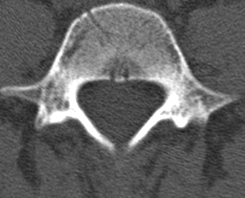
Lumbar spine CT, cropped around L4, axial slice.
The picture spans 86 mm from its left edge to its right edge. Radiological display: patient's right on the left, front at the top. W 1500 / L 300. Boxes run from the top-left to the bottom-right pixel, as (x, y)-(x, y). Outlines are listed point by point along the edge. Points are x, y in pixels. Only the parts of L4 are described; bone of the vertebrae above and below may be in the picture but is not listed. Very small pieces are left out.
Parts of L4 on this slice: the vertebral body, both pedicles, both transverse processes and both laminae with the pars regions. On this slice the right pedicle is about 13 mm wide and the left pedicle about 11 mm.
The vertebral body of L4 is at box (52, 2)-(189, 83).
Position of the right pedicle of L4: box (38, 65)-(85, 100).
Position of the left pedicle of L4: box (154, 67)-(200, 101).
The right transverse process of L4 is at box (0, 82)-(40, 101).
Left transverse process of L4: box (199, 84)-(237, 114).
Right lamina and pars region of L4: outline (37, 98) (77, 99) (98, 129) (113, 141) (115, 150) (112, 152) (101, 146) (75, 120) (36, 128) (38, 106) (34, 100).
Left lamina and pars region of L4: outline (184, 99) (201, 100) (203, 108) (209, 113) (205, 125) (191, 122) (186, 128) (178, 129) (170, 121) (162, 121) (137, 146) (131, 150) (127, 148) (133, 135) (164, 101).